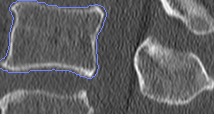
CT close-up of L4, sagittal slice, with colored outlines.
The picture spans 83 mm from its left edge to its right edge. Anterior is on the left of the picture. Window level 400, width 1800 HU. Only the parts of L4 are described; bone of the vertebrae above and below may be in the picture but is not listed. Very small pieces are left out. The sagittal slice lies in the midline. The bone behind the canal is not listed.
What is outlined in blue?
The vertebral body of L4.